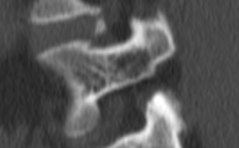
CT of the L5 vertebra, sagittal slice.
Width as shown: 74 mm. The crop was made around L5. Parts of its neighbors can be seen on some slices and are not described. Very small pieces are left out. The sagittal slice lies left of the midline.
Of L5, the slice shows the vertebral body, the left pedicle, the left superior articular process and the left lamina and pars region.